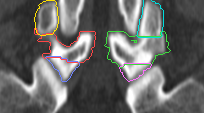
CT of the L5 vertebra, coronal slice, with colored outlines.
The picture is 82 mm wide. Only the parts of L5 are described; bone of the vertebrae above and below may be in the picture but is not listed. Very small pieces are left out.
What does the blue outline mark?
The right inferior articular process of L5.
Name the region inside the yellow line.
The right superior articular process of L5.
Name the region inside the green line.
The left lamina and pars region of L5.
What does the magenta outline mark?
The left inferior articular process of L5.
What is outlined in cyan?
The left superior articular process of L5.
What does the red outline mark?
The right lamina and pars region of L5.